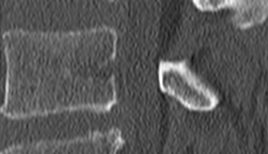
CT of the L4 vertebra, sagittal slice.
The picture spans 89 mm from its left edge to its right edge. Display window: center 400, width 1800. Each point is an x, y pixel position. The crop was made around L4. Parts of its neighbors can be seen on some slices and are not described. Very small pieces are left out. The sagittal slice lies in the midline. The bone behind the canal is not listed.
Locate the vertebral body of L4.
(45, 72).
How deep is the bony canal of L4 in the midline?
Midline anteroposterior diameter of the bony canal: about 14 mm.